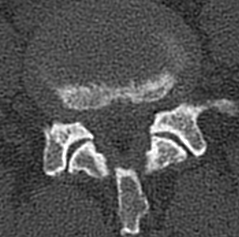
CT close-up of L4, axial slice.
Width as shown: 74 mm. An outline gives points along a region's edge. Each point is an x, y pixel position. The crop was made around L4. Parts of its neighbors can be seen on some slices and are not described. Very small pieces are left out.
The slice cuts L4 through both laminae, both inferior articular processes and the spinous process.
The right lamina of L4 appears in 2 pieces: outline 96,150 108,160 112,173 108,178 94,179 83,173; outline 118,164 124,168 125,181 116,181 113,176.
Left lamina of L4, in 2 parts: outline 132,167 137,171 140,182 126,181 124,168; outline 150,143 168,168 147,175 145,152.
Right inferior articular process of L4: outline 91,137 96,144 96,153 85,171 70,174 68,162 72,152.
Left inferior articular process of L4: outline 150,132 181,144 190,155 187,160 167,167 150,144.
The spinous process of L4 is at outline 126,180 141,182 150,203 138,235 120,234 122,227 116,216 116,181.